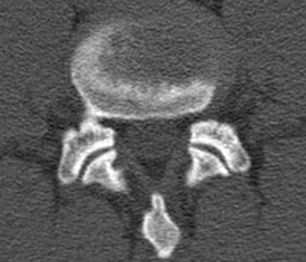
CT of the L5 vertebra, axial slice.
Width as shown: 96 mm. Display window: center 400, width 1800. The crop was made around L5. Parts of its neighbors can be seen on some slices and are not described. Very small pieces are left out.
Of L5, the slice shows the vertebral body, the right pedicle and both superior articular processes.